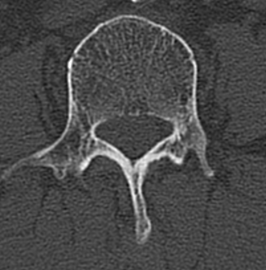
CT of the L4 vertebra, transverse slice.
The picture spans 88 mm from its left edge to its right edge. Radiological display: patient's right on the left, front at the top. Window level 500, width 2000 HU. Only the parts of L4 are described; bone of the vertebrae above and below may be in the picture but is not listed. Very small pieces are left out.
- Parts of L4 on this slice: the vertebral body, both pedicles, the right transverse process, the right superior articular process, both laminae with the pars regions and the spinous process.
- Widths on this slice: right pedicle about 10 mm, left pedicle about 10 mm.